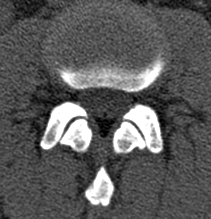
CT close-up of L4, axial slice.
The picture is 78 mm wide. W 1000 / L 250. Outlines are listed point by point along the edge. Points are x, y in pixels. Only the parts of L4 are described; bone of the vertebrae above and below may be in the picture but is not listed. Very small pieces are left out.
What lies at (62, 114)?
The right superior articular process of L4.
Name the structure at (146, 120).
The left superior articular process of L4.
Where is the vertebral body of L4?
Outline 159,54 165,61 162,74 150,86 133,93 108,87 75,89 63,82 58,74 60,68 83,69 101,64 139,69.